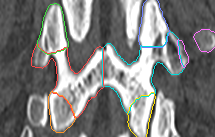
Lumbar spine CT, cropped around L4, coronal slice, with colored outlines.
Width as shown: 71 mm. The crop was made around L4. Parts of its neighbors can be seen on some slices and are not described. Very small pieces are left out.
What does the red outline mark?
The right lamina and pars region of L4.
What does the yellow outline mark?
The left inferior articular process of L4.
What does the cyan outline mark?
The left lamina and pars region of L4.
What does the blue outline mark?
The left superior articular process of L4.
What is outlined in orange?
The right inferior articular process of L4.
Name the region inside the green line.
The right superior articular process of L4.
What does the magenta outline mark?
The left transverse process of L4.